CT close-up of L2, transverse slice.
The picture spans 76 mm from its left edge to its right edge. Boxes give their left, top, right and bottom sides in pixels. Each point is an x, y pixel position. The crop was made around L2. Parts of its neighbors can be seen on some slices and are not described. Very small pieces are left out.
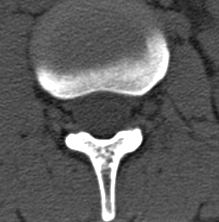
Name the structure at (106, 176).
The spinous process of L2.
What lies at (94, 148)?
The right lamina of L2.
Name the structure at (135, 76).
The vertebral body of L2.
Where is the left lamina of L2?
Box left=106, top=128, right=143, bottom=167.
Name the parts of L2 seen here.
The vertebral body, both laminae and the spinous process.